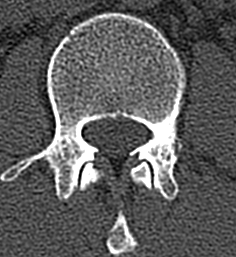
CT of the L2 vertebra, axial slice.
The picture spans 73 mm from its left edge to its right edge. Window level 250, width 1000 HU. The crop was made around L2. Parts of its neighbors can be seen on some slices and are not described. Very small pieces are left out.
Parts of L2 on this slice: the vertebral body, both pedicles, the right transverse process, both superior articular processes and both laminae with the pars regions.